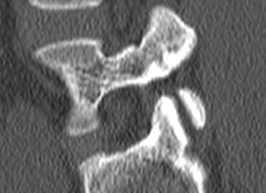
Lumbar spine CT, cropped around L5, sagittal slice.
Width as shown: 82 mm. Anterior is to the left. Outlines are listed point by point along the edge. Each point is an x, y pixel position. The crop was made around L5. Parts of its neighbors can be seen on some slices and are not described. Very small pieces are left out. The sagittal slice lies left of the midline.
Of L5, the slice shows the vertebral body, the left pedicle, the left superior articular process, the left lamina and pars region and the left inferior articular process.
{"vertebral body of L5": "outline 72,38 100,39 98,46 106,52 103,64 109,92 96,108 101,124 95,133 86,136 63,132 73,104 66,79 31,58 45,44", "left pedicle of L5": "outline 130,43 134,44 133,87 121,87 108,91 105,85 104,56 106,53 119,54", "left superior articular process of L5": "outline 154,5 176,10 186,24 197,32 199,39 193,54 162,54 140,41 147,29 150,9", "left lamina and pars region of L5": "outline 141,41 163,54 191,55 173,76 154,79 146,87 133,87 133,43", "left inferior articular process of L5": "outline 182,93 196,93 203,101 206,112 206,124 203,129 194,127 180,100"}